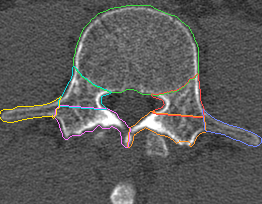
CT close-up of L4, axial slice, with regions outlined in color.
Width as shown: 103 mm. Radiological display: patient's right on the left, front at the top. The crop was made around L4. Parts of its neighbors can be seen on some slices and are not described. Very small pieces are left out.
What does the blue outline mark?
The left transverse process of L4.
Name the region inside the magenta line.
The right lamina and pars region of L4.
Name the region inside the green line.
The vertebral body of L4.
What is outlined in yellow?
The right transverse process of L4.
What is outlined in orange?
The left lamina and pars region of L4.
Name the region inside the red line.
The left pedicle of L4.
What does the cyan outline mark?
The right pedicle of L4.